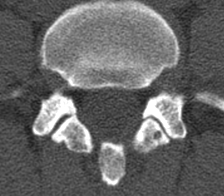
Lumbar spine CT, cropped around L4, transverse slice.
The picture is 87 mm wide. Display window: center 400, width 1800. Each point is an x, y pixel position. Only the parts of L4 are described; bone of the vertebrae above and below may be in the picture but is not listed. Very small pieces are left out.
Right lamina of L4, in 2 parts: (81, 141); (105, 145).
The left lamina of L4 is at (143, 142).
Right inferior articular process of L4: (69, 125).
Left inferior articular process of L4: (154, 128).
The spinous process of L4 is at (111, 162).
Of L4, the slice shows both laminae, both inferior articular processes and the spinous process.